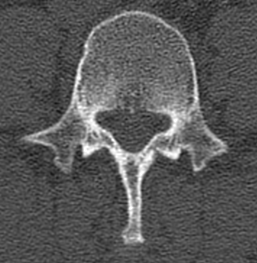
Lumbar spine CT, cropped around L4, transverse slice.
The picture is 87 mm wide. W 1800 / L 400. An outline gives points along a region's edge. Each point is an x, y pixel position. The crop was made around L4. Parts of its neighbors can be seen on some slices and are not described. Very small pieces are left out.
The slice cuts L4 through the vertebral body, both pedicles, both transverse processes, both laminae with the pars regions and the spinous process. The interpedicular distance on this slice is about 24 mm.
{"vertebral body of L4": "outline 132,8 164,16 184,34 195,55 201,103 167,117 102,113 70,99 86,33 106,16", "right pedicle of L4": "outline 70,99 101,112 96,119 108,131 57,131 53,124 67,109", "left pedicle of L4": "outline 198,103 209,127 203,135 157,134 169,126 168,115", "right transverse process of L4": "outline 54,125 58,131 54,143 50,145 16,144 25,135", "left transverse process of L4": "outline 209,127 220,138 228,142 229,153 216,153 208,149 203,138 205,129", "right lamina and pars region of L4": "outline 109,130 123,147 133,150 131,176 118,177 117,168 106,150 98,151 87,158 82,158 78,151 75,156 71,175 65,175 55,165 53,153 47,145 54,142 58,131", "left lamina and pars region of L4": "outline 155,134 203,135 208,148 214,152 212,160 203,173 195,174 189,166 189,153 183,151 179,161 161,158 147,176 132,176 133,150", "spinous process of L4": "outline 131,175 146,176 143,182 142,200 145,242 140,245 124,245 120,242 121,231 125,226 126,199 118,177"}